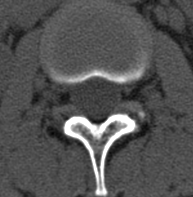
CT close-up of L2, axial slice.
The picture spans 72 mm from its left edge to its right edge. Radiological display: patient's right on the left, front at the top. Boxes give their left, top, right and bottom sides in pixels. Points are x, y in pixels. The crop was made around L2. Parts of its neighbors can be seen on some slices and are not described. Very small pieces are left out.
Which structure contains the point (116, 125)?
The left lamina of L2.
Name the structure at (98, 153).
The spinous process of L2.
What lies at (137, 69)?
The vertebral body of L2.
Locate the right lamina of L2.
Box left=62, top=116, right=98, bottom=147.